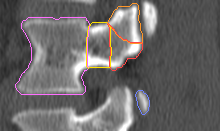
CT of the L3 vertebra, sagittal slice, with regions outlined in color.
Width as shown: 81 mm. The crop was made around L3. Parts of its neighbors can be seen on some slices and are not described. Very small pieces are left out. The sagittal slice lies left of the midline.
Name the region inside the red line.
The left lamina and pars region of L3.
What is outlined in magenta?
The vertebral body of L3.
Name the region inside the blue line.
The left inferior articular process of L3.
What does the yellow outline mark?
The left pedicle of L3.
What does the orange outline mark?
The left superior articular process of L3.